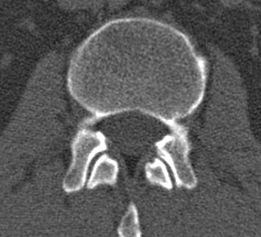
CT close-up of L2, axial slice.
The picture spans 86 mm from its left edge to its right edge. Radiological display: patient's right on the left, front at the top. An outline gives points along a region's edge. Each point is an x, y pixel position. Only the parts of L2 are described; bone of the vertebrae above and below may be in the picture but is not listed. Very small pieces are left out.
- Parts of L2 on this slice: the vertebral body, both pedicles, both superior articular processes and both laminae with the pars regions.
Vertebral body of L2: outline 129,14 176,25 209,59 206,98 193,116 104,119 68,95 71,49 106,19.
The right pedicle of L2 is at outline 89,113 104,117 92,129 78,129 78,123.
Position of the left pedicle of L2: outline 176,117 188,117 183,120 188,126 187,135 170,132 161,121.
Right superior articular process of L2: outline 90,131 102,131 108,139 108,149 92,162 86,187 75,193 65,193 62,180 71,161 74,140.
The left superior articular process of L2 is at outline 166,134 187,142 189,160 199,180 196,189 176,188 168,166 156,153 154,143.
The right lamina and pars region of L2 is at outline 78,129 92,129 93,131 86,133 83,136 75,140 72,150 70,149 70,140.
The left lamina and pars region of L2 is at outline 170,132 173,132 174,133 185,133 188,136 188,138 193,145 193,150 191,151 189,155 188,157 188,148 187,147 187,143 182,138 179,138 178,137 172,136 170,134 169,134.